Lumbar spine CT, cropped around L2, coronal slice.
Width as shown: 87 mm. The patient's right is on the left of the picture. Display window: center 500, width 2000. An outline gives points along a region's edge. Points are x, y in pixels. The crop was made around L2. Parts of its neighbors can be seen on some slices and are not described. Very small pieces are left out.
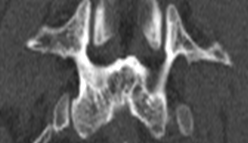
The right transverse process of L2 is at outline 42,27 60,29 54,53 41,53 26,45 26,41 35,36.
The left transverse process of L2 is at outline 212,42 219,42 228,50 233,59 232,65 202,61 199,46 207,46.
Right superior articular process of L2: outline 81,0 93,2 89,49 67,43 62,31.
The left superior articular process of L2 is at outline 170,3 178,6 187,34 179,50 166,53 163,47 165,9.
Right lamina and pars region of L2: outline 61,27 67,40 79,48 88,48 92,62 98,66 105,66 127,56 127,109 122,109 112,122 97,130 78,96 75,64 70,58 61,59 54,54.
The left lamina and pars region of L2 is at outline 187,33 199,45 202,61 188,65 182,56 177,58 166,85 169,108 150,130 127,110 127,56 137,56 151,72 157,72 164,51 178,50.
Right inferior articular process of L2: outline 77,96 87,106 94,122 95,132 88,139 80,139 71,123 69,105 71,99.
Position of the left inferior articular process of L2: outline 168,108 174,112 172,121 164,137 155,139 152,130 158,118.
- The slice cuts L2 through both transverse processes, both superior articular processes, both laminae with the pars regions and both inferior articular processes.